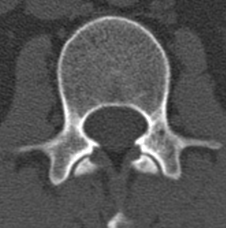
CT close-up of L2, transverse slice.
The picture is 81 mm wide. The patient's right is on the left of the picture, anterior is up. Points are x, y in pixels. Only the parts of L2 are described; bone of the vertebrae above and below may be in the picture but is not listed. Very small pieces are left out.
- Parts of L2 on this slice: the vertebral body, both pedicles, both transverse processes, both superior articular processes and both laminae with the pars regions.
- The interpedicular distance on this slice is about 22 mm.
Position of the vertebral body of L2: (110, 61).
Right pedicle of L2: (72, 121).
Position of the left pedicle of L2: (157, 120).
Right transverse process of L2: (47, 146).
Position of the left transverse process of L2: (184, 141).
The right superior articular process of L2 is at (75, 148).
Position of the left superior articular process of L2: (167, 155).
Right lamina and pars region of L2: (62, 135).
Left lamina and pars region of L2: (174, 138).